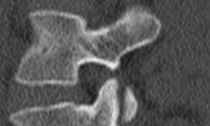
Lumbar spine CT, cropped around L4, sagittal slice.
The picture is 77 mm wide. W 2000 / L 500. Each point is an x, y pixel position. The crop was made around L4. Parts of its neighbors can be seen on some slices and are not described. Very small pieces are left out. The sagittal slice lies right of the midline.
Vertebral body of L4: (53, 58).
The right pedicle of L4 is at (95, 51).
Right superior articular process of L4: (138, 26).
The right lamina and pars region of L4 is at (117, 48).
Right inferior articular process of L4: (130, 102).
- Of L4, the slice shows the vertebral body, the right pedicle, the right superior articular process, the right lamina and pars region and the right inferior articular process.